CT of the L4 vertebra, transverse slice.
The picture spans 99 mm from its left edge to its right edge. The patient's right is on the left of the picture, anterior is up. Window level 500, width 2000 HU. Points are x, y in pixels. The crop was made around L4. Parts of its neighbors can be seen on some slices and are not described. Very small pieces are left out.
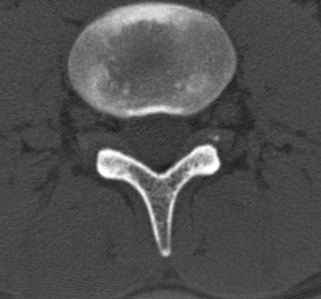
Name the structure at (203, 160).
The left lamina of L4.
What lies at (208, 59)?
The vertebral body of L4.
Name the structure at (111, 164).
The right lamina of L4.
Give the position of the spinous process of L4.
(160, 207).
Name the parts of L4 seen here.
The vertebral body, both laminae and the spinous process.